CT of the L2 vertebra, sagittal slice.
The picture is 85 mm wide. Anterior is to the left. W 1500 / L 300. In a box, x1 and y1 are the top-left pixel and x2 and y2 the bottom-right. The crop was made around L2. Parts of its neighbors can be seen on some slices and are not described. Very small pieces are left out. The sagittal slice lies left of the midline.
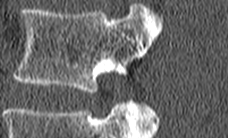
- The slice cuts L2 through the vertebral body, the left pedicle, the left superior articular process and the left lamina and pars region.
Position of the vertebral body of L2: box x1=11 y1=8 x2=115 y2=94.
The left pedicle of L2 is at box x1=104 y1=19 x2=121 y2=73.
Left superior articular process of L2: box x1=121 y1=1 x2=163 y2=49.
Position of the left lamina and pars region of L2: box x1=119 y1=24 x2=149 y2=75.